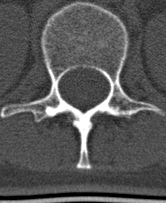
CT of the L1 vertebra, three planes.
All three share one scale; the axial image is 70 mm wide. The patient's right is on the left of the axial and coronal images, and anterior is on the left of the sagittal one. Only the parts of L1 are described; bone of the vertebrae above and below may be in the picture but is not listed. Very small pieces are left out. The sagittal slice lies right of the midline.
Image 1, axial, parts of L1: the vertebral body, both pedicles, both transverse processes, both laminae with the pars regions and the spinous process.
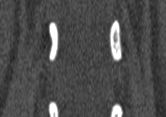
Image 2, coronal, parts of L1: both pedicles.
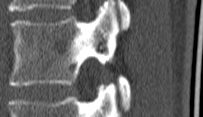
Image 3, sagittal, parts of L1: the vertebral body, the right pedicle, the right superior articular process, the right lamina and pars region and the right inferior articular process.
The bony canal measures about 17 mm from front to back in the midline.